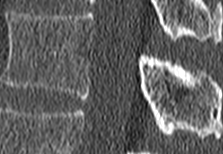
CT close-up of L1, sagittal slice.
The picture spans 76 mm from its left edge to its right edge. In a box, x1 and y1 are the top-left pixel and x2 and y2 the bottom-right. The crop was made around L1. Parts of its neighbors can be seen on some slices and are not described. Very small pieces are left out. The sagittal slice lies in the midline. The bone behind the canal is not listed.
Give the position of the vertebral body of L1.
Box x1=0 y1=0 x2=96 y2=101.
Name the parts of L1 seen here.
The vertebral body.
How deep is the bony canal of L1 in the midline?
Midline anteroposterior diameter of the bony canal: about 17 mm.